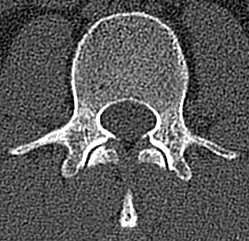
CT of the L2 vertebra, transverse slice.
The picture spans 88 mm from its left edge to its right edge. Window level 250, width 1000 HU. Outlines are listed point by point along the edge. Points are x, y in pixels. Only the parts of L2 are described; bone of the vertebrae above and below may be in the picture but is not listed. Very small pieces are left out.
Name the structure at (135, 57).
The vertebral body of L2.
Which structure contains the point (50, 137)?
The right transverse process of L2.
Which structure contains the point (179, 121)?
The left pedicle of L2.
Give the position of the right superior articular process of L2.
Outline 102,126 110,131 108,140 91,151 85,166 75,177 64,178 62,164 76,139 89,128.